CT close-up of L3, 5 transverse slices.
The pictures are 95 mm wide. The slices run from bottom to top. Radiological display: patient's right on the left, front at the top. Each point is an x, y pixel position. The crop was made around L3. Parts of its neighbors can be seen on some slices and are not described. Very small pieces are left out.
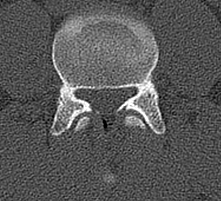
Image 1, axial, parts of L3: right inferior articular process of L3 at (82, 123); left inferior articular process of L3 at (131, 120); spinous process of L3 at (107, 177).
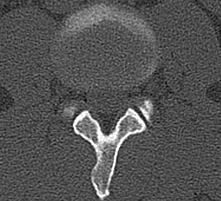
Image 2, axial, parts of L3: vertebral body of L3 at (100, 15); right lamina of L3 at (90, 130); left lamina of L3 at (126, 126); right inferior articular process of L3 at (79, 119); left inferior articular process of L3 at (141, 125); spinous process of L3 at (102, 173).
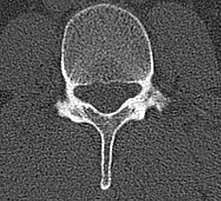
Image 3, axial, parts of L3: vertebral body of L3 at (104, 43); right pedicle of L3 at (69, 90); left pedicle of L3 at (146, 89); right lamina and pars region of L3 at (79, 111); left lamina and pars region of L3 at (134, 108); spinous process of L3 at (107, 141).
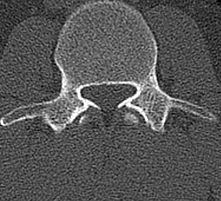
Image 4, axial, parts of L3: vertebral body of L3 at (102, 42); right pedicle of L3 at (67, 91); left pedicle of L3 at (148, 87); right transverse process of L3 at (27, 111); left transverse process of L3 at (179, 104); right superior articular process of L3 at (82, 107); left superior articular process of L3 at (151, 120); right lamina and pars region of L3 at (61, 110); left lamina and pars region of L3 at (160, 106).
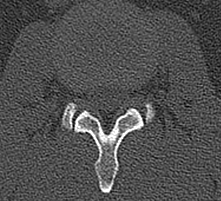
Image 5, axial, parts of L3: right superior articular process of L3 at (71, 108); left superior articular process of L3 at (149, 111).
Widths on image 4: right pedicle about 9 mm, left pedicle about 10 mm. On image 4 the pedicles lie about 23 mm apart. The bony canal measures about 12 mm from front to back in the midline. The body is about 42 mm wide and 35 mm deep at mid-height.